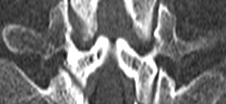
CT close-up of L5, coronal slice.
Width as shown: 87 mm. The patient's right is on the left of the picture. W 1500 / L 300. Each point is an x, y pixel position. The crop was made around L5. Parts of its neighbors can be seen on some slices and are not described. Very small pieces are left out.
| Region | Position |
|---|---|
| right transverse process of L5 | (20, 39) |
| right superior articular process of L5 | (59, 23) |
| left superior articular process of L5 | (165, 28) |
| right lamina and pars region of L5 | (91, 60) |
| left lamina and pars region of L5 | (128, 60) |
| right inferior articular process of L5 | (80, 74) |
| left inferior articular process of L5 | (143, 83) |
Of L5, the slice shows the right transverse process, both superior articular processes, both laminae with the pars regions and both inferior articular processes.